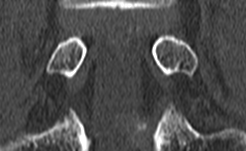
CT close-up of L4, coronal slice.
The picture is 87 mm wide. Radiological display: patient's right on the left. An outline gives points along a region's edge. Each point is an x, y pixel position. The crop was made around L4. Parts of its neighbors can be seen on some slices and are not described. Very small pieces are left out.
The slice cuts L4 through both pedicles. Widths on this slice: right pedicle about 12 mm, left pedicle about 14 mm. The interpedicular distance on this slice is about 25 mm.
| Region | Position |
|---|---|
| right pedicle of L4 | outline (72, 36) (80, 37) (88, 46) (87, 56) (77, 74) (69, 79) (48, 75) (45, 66) (55, 45) (60, 40) |
| left pedicle of L4 | outline (166, 33) (183, 38) (194, 49) (199, 66) (193, 78) (178, 73) (163, 76) (158, 69) (150, 46) (156, 37) |